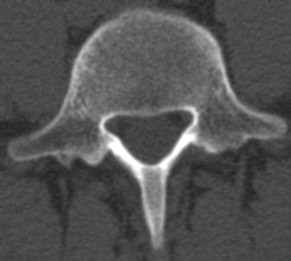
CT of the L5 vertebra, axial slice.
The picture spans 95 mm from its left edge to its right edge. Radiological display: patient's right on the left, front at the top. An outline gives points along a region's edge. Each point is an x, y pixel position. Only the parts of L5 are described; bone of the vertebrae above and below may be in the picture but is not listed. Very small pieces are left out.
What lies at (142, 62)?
The vertebral body of L5.
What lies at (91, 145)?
The right lamina and pars region of L5.
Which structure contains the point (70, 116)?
The right pedicle of L5.
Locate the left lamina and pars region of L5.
Outline 192,122 241,122 242,131 256,139 218,156 191,144 179,155 166,181 155,181 153,165 172,151 183,130.